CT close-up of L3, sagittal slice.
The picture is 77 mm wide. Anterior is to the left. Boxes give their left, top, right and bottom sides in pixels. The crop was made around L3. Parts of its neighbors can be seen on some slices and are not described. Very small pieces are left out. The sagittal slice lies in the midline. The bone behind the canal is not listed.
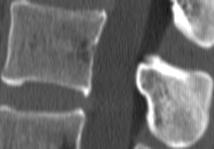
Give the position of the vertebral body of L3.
Box left=0, top=0, right=108, bottom=97.
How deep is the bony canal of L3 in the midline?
Midline anteroposterior diameter of the bony canal: about 16 mm.